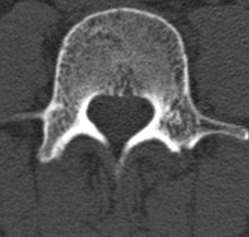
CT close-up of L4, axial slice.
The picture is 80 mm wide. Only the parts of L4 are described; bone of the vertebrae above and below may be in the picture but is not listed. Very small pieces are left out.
Findings: Of L4, the slice shows the vertebral body, both pedicles, both transverse processes, the right superior articular process and both laminae with the pars regions. Widths on this slice: right pedicle about 13 mm, left pedicle about 14 mm. The interpedicular distance on this slice is about 21 mm.